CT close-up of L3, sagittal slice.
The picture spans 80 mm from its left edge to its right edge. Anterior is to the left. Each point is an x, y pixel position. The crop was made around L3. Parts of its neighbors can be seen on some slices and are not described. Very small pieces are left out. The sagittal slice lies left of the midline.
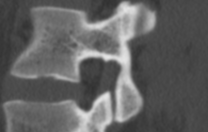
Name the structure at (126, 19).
The left superior articular process of L3.
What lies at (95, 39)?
The left pedicle of L3.
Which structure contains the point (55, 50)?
The vertebral body of L3.
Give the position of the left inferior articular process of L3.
(124, 100).